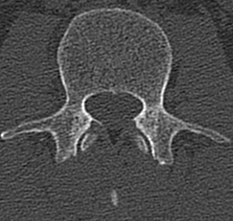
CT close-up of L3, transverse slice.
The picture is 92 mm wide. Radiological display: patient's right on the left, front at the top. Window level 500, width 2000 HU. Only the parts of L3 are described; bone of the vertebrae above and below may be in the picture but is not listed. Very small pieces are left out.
Parts of L3 on this slice: the vertebral body, both pedicles, both transverse processes, both superior articular processes and both laminae with the pars regions. The interpedicular distance on this slice is about 22 mm.